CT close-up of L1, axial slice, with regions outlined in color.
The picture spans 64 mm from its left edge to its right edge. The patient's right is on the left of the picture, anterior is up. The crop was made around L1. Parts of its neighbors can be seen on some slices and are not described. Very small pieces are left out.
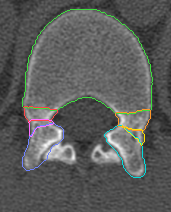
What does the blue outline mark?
The right superior articular process of L1.
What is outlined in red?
The right pedicle of L1.
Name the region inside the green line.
The vertebral body of L1.
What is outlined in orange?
The left pedicle of L1.
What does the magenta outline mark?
The right lamina and pars region of L1.
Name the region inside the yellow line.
The left lamina and pars region of L1.
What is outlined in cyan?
The left superior articular process of L1.